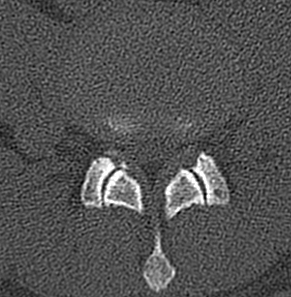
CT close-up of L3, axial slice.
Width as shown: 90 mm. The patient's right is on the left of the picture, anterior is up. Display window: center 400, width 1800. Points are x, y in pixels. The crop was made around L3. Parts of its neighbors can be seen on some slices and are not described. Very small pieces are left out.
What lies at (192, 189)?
The left inferior articular process of L3.
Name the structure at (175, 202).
The left lamina of L3.
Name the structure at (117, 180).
The right inferior articular process of L3.
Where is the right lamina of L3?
(131, 197).
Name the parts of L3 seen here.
Both laminae, both inferior articular processes and the spinous process.